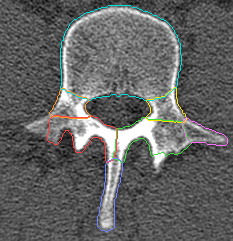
CT close-up of L4, axial slice, with outlines drawn in.
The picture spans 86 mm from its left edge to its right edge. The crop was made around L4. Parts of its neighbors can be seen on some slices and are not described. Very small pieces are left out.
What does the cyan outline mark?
The vertebral body of L4.
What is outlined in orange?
The right pedicle of L4.
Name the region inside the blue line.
The spinous process of L4.
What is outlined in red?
The right lamina and pars region of L4.
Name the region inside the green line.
The left lamina and pars region of L4.
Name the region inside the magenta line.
The left transverse process of L4.
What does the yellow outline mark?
The left pedicle of L4.